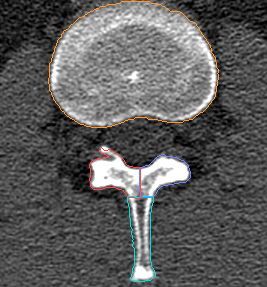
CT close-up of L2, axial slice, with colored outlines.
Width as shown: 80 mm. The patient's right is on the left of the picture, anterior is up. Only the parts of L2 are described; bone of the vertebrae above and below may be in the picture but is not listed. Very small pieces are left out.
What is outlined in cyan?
The spinous process of L2.
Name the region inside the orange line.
The vertebral body of L2.
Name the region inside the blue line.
The left lamina of L2.
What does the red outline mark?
The right lamina of L2.